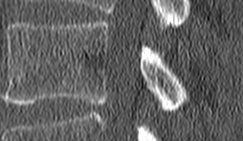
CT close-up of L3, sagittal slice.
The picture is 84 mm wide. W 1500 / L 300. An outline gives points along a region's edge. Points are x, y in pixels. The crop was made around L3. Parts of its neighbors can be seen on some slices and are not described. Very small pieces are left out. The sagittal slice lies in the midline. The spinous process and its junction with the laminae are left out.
Findings: The slice cuts L3 through the vertebral body. The bony canal measures about 10 mm from front to back in the midline.
The vertebral body of L3 is at outline 99,19 112,26 108,64 111,96 104,106 48,97 31,107 0,100 6,84 7,24 77,24.